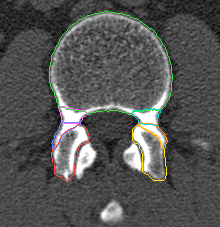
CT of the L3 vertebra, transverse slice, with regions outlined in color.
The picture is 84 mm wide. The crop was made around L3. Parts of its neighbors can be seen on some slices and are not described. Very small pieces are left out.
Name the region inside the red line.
The right superior articular process of L3.
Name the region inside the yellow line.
The left superior articular process of L3.
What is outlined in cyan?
The left pedicle of L3.
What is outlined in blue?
The right lamina and pars region of L3.
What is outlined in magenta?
The right pedicle of L3.
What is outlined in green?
The vertebral body of L3.
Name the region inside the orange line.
The left lamina and pars region of L3.